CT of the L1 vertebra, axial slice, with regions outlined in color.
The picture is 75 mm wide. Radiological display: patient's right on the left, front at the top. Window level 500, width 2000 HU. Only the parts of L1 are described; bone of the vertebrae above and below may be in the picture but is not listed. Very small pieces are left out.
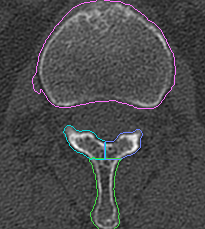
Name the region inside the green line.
The spinous process of L1.
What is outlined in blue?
The left lamina of L1.
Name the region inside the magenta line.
The vertebral body of L1.
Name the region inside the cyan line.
The right lamina of L1.